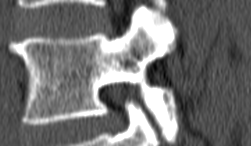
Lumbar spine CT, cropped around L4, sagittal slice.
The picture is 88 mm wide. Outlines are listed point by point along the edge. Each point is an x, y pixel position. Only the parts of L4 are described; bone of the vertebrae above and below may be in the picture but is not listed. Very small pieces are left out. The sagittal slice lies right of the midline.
Of L4, the slice shows the vertebral body, the right pedicle, the right superior articular process, the right lamina and pars region and the right inferior articular process.
Vertebral body of L4: outline 92,33 108,38 101,57 105,85 100,95 108,106 105,116 23,124 27,73 8,44 30,36 57,39.
The right pedicle of L4 is at outline 116,37 123,37 126,47 125,79 105,86 101,56 105,42.
Position of the right superior articular process of L4: outline 139,5 152,7 168,17 177,29 176,44 171,53 139,48 123,38 131,14.
Right lamina and pars region of L4: outline 123,38 137,47 158,50 165,54 150,65 147,71 147,79 151,85 171,90 174,99 152,96 143,101 139,97 139,86 124,82 126,48.
The right inferior articular process of L4 is at outline 151,96 175,98 179,127 174,142 162,138 156,122 144,105 144,100.